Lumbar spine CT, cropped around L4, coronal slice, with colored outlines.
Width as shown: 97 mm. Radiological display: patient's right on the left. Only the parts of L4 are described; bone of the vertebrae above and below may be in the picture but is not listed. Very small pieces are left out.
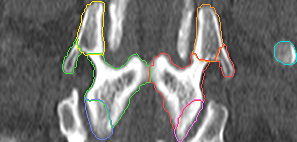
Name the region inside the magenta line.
The left inferior articular process of L4.
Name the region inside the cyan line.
The left transverse process of L4.
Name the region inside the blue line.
The right inferior articular process of L4.
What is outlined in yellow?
The right superior articular process of L4.
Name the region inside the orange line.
The left superior articular process of L4.